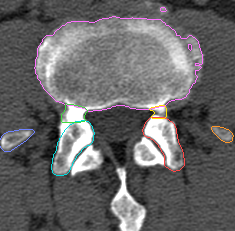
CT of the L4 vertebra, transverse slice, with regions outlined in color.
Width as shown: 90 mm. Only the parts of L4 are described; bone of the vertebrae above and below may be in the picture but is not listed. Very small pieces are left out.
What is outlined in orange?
The left transverse process of L4.
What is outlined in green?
The right pedicle of L4.
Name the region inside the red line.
The left superior articular process of L4.
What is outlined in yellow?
The left pedicle of L4.
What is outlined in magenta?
The vertebral body of L4.
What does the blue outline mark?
The right transverse process of L4.
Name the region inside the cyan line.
The right superior articular process of L4.